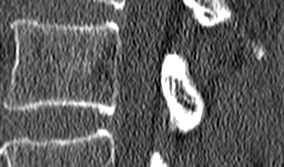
CT of the L3 vertebra, sagittal slice.
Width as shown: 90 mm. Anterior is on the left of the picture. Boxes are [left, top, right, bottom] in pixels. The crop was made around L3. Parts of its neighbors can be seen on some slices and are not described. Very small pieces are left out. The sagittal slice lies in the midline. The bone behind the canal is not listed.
Parts of L3 on this slice: the vertebral body. Body height: about 30 mm anterior, 26 mm central, 30 mm posterior. Midline anteroposterior diameter of the bony canal: about 14 mm.
{"vertebral body of L3": "box [2, 19, 124, 115]"}